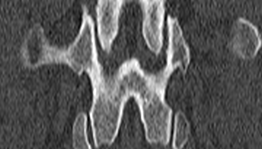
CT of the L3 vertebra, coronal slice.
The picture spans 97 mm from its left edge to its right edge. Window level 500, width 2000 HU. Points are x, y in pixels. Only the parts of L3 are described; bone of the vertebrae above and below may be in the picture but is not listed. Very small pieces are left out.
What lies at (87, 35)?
The right superior articular process of L3.
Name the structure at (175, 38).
The left superior articular process of L3.
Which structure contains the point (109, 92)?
The right lamina and pars region of L3.
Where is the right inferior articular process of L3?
(98, 122).
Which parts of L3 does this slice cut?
Both transverse processes, both superior articular processes, both laminae with the pars regions and both inferior articular processes.